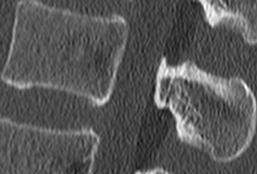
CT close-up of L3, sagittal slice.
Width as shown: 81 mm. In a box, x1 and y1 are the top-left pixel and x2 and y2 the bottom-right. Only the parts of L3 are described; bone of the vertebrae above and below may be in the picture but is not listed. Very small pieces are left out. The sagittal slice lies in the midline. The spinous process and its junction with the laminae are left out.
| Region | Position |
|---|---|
| vertebral body of L3 | box x1=1 y1=0 x2=130 y2=106 |
Parts of L3 on this slice: the vertebral body. The body is about 28 mm high at the front, 26 mm centrally and 30 mm at the back.